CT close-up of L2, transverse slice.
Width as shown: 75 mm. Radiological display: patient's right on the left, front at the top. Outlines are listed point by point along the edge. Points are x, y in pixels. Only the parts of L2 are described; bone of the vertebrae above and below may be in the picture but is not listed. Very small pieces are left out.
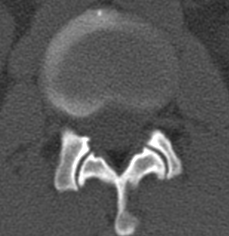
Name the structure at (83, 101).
The vertebral body of L2.
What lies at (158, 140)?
The left superior articular process of L2.
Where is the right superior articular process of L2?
Outline 68,132 89,135 90,152 82,160 72,188 58,192 53,186 53,177 58,163 61,136.